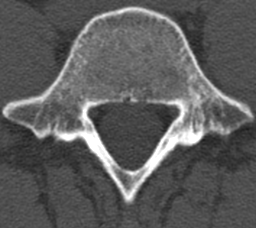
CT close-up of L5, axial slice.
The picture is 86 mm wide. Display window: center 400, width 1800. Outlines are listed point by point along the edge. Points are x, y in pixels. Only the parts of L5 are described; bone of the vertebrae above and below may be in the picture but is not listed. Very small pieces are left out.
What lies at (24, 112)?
The right transverse process of L5.
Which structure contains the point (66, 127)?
The right lamina and pars region of L5.
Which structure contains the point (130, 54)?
The vertebral body of L5.
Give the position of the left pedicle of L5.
Outline 209,82 226,94 211,112 176,117 177,107.